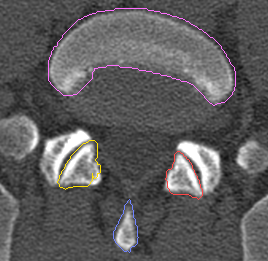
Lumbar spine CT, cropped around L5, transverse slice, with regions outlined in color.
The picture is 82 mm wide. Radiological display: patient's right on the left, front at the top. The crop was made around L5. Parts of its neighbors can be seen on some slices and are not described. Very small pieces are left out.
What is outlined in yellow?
The right inferior articular process of L5.
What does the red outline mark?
The left inferior articular process of L5.
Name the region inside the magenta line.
The vertebral body of L5.
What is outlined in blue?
The spinous process of L5.